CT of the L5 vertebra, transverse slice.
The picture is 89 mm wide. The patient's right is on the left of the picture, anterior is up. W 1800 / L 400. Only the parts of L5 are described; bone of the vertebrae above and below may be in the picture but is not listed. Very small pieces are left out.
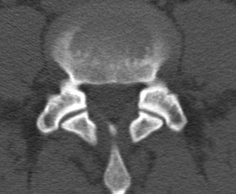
- Of L5, the slice shows the vertebral body, both pedicles and both superior articular processes.